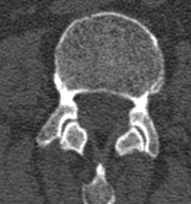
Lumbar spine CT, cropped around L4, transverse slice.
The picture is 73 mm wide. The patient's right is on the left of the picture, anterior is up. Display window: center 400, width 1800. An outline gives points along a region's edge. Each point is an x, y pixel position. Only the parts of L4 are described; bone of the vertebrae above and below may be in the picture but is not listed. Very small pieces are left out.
- Parts of L4 on this slice: the vertebral body, both pedicles and both superior articular processes.
Position of the vertebral body of L4: outline 99,11 133,17 154,33 166,59 159,93 130,100 56,91 51,78 58,39 73,20.
Position of the right pedicle of L4: outline 58,90 64,90 65,91 69,91 71,93 75,93 76,95 73,97 74,100 72,99 59,99 59,93.
The left pedicle of L4 is at outline 144,97 148,97 146,106 134,106 130,100 142,99.
Right superior articular process of L4: outline 59,99 77,102 78,119 65,122 59,141 57,138 48,148 39,148 36,146 36,134 52,115.
Position of the left superior articular process of L4: outline 135,106 145,106 150,111 158,132 158,138 161,141 161,154 158,155 158,158 151,158 149,155 144,154 145,136 136,126 131,126 129,123 129,110.